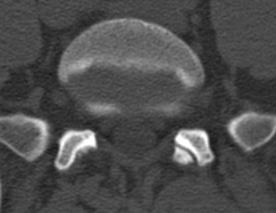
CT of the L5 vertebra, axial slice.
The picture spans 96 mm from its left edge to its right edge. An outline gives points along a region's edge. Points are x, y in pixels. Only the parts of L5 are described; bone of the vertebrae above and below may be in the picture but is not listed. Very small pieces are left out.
Of L5, the slice shows the vertebral body and the left inferior articular process.
The vertebral body of L5 is at outline (119, 17) (140, 17) (170, 28) (200, 59) (206, 84) (189, 88) (169, 73) (105, 65) (93, 65) (61, 84) (57, 67) (67, 43) (83, 30).
The left inferior articular process of L5 is at outline (173, 147) (183, 148) (191, 153) (195, 161) (191, 165) (184, 165) (176, 160) (171, 160) (169, 154).